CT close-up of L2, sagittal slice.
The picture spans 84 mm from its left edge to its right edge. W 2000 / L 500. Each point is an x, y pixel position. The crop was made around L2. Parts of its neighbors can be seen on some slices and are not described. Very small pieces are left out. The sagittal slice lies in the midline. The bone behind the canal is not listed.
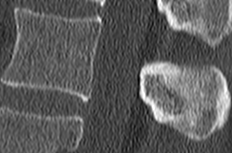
The vertebral body of L2 is at (52, 52).
Findings: The slice cuts L2 through the vertebral body. Body height: about 30 mm anterior, 29 mm central, 33 mm posterior. Midline anteroposterior diameter of the bony canal: about 17 mm.